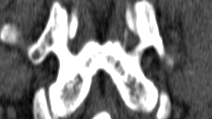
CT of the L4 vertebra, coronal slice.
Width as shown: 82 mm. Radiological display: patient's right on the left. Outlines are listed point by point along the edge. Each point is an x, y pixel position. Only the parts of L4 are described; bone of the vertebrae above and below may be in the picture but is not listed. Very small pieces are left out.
- Parts of L4 on this slice: the right transverse process, both superior articular processes, both laminae with the pars regions and both inferior articular processes.
Right transverse process of L4: outline (9, 23) (16, 25) (21, 31) (21, 40) (18, 44) (9, 44) (0, 39) (1, 27).
Position of the right superior articular process of L4: outline (56, 0) (61, 2) (67, 11) (70, 34) (69, 37) (61, 40) (49, 41) (45, 37) (44, 30) (49, 18) (51, 5).
Position of the left superior articular process of L4: outline (139, 0) (151, 1) (155, 8) (159, 28) (158, 40) (155, 42) (138, 37) (129, 26) (133, 6).
Position of the right lamina and pars region of L4: outline (44, 31) (50, 41) (69, 37) (69, 48) (73, 53) (76, 53) (86, 41) (100, 43) (101, 69) (92, 81) (88, 96) (76, 109) (71, 85) (66, 81) (54, 83) (58, 71) (56, 56) (52, 52) (38, 65) (28, 58) (30, 46).
Left lamina and pars region of L4: outline (159, 33) (166, 53) (173, 58) (174, 63) (169, 65) (161, 59) (151, 46) (144, 51) (141, 65) (148, 79) (139, 81) (135, 85) (131, 109) (122, 101) (109, 75) (100, 68) (100, 43) (118, 40) (124, 43) (127, 51) (131, 51) (136, 46) (138, 37) (154, 42) (158, 39).
Position of the right inferior articular process of L4: outline (57, 80) (72, 84) (76, 111) (68, 118) (54, 118) (47, 89).
Left inferior articular process of L4: outline (143, 79) (152, 80) (158, 89) (157, 105) (149, 113) (131, 109) (135, 84).